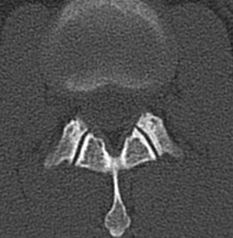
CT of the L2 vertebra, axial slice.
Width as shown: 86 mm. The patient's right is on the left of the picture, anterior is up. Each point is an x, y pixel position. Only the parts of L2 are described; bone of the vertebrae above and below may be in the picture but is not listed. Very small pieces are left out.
The slice cuts L2 through both laminae, both inferior articular processes and the spinous process.
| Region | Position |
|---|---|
| right lamina of L2 | (100, 160) |
| left lamina of L2 | (131, 155) |
| right inferior articular process of L2 | (83, 156) |
| left inferior articular process of L2 | (140, 137) |
| spinous process of L2 | (117, 220) |